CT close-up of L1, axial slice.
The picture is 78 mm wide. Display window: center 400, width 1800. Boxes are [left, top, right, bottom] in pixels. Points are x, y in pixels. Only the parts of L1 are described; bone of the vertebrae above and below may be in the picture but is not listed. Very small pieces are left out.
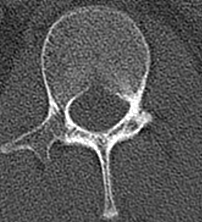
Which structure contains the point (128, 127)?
The left lamina and pars region of L1.
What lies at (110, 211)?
The spinous process of L1.
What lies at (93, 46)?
The vertebral body of L1.
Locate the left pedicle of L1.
Box [122, 94, 148, 116].
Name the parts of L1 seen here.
The vertebral body, both pedicles, the right transverse process, both laminae with the pars regions and the spinous process.
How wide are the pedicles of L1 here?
Widths on this slice: right pedicle about 9 mm, left pedicle about 5 mm.